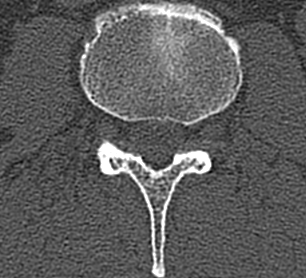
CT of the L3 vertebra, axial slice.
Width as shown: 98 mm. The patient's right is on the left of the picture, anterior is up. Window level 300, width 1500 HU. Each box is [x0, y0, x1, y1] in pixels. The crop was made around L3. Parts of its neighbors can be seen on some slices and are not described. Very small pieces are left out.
Findings: Parts of L3 on this slice: the vertebral body, both laminae and the spinous process.
The vertebral body of L3 is at box [77, 2, 244, 127].
The right lamina of L3 is at box [96, 143, 158, 193].
Left lamina of L3: box [158, 150, 213, 193].
Position of the spinous process of L3: box [142, 192, 173, 277].